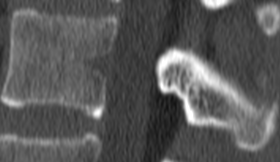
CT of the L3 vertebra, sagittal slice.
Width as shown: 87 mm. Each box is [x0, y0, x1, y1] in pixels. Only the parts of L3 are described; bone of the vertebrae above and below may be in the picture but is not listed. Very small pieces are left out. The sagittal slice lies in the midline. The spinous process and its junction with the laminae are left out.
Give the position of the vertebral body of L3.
Box [0, 8, 120, 119].
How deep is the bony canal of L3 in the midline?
The bony canal measures about 14 mm from front to back in the midline.